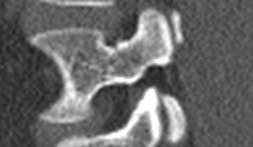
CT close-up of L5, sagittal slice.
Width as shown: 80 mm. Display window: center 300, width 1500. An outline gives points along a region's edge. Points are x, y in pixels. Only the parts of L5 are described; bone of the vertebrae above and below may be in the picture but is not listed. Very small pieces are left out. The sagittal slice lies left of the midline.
Parts of L5 on this slice: the vertebral body, the left pedicle, the left superior articular process, the left lamina and pars region and the left inferior articular process.
Position of the vertebral body of L5: outline 47,26 106,28 104,71 92,100 98,116 78,124 37,118 60,95 60,77 50,59 21,41.
Position of the left pedicle of L5: outline 130,36 136,38 136,84 113,85 95,95 103,70 103,47.
Position of the left superior articular process of L5: outline 145,8 156,8 168,16 175,49 148,50 144,43 131,36 139,12.
Position of the left lamina and pars region of L5: outline 136,39 145,43 149,50 176,50 174,59 166,66 150,66 136,84.
Left inferior articular process of L5: outline 164,93 180,100 186,117 186,135 177,145 164,144 166,111 161,99.